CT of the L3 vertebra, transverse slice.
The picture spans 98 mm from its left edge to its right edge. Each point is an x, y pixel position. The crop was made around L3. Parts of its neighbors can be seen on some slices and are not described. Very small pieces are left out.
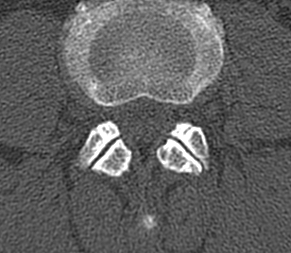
Findings: Parts of L3 on this slice: both laminae, both inferior articular processes and the spinous process.
The right lamina of L3 is at (125, 157).
Position of the left lamina of L3: (163, 156).
The right inferior articular process of L3 is at (105, 164).
The left inferior articular process of L3 is at (185, 162).
Position of the spinous process of L3: (148, 220).